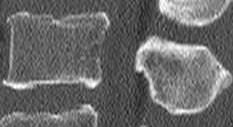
CT of the L4 vertebra, sagittal slice.
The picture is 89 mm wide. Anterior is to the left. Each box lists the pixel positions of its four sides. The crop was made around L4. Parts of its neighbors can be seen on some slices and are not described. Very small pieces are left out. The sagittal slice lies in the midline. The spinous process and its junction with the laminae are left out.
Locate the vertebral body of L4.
Box left=1, top=10, right=113, bottom=91.
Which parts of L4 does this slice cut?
The vertebral body.